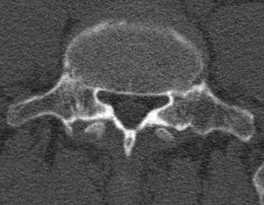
CT of the L4 vertebra, 6 transverse slices.
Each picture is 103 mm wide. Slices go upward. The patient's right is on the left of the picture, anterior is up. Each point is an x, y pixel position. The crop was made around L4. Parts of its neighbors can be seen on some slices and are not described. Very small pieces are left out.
Image 1, axial, parts of L4: right inferior articular process of L4 at (97, 128); left inferior articular process of L4 at (163, 134).
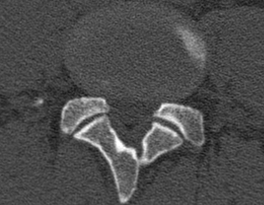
Image 2, axial, parts of L4: vertebral body of L4 at (195, 46); right lamina of L4 at (107, 141); left lamina of L4 at (154, 145); right inferior articular process of L4 at (95, 123); left inferior articular process of L4 at (173, 136); spinous process of L4 at (126, 175).
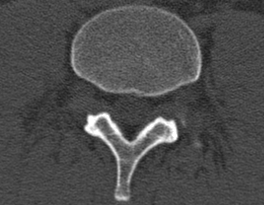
Image 3, axial, parts of L4: vertebral body of L4 at (144, 51); right lamina of L4 at (100, 124); left lamina of L4 at (160, 131); spinous process of L4 at (124, 171).
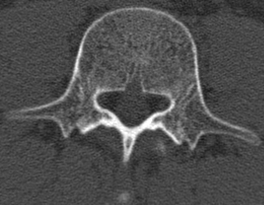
Image 4, axial, parts of L4: vertebral body of L4 at (148, 46); right pedicle of L4 at (78, 91); left pedicle of L4 at (189, 100); right transverse process of L4 at (46, 111); left transverse process of L4 at (217, 125); right lamina and pars region of L4 at (84, 119); left lamina and pars region of L4 at (181, 129).
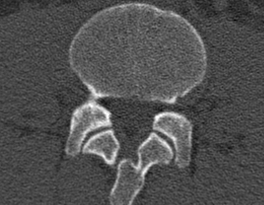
Image 5, axial, parts of L4: vertebral body of L4 at (137, 50); right pedicle of L4 at (92, 99); right superior articular process of L4 at (89, 119); left superior articular process of L4 at (176, 127); right lamina and pars region of L4 at (75, 109).
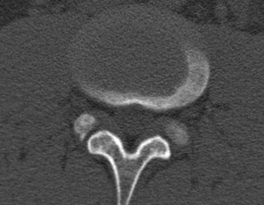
Image 6, axial, parts of L4: right superior articular process of L4 at (84, 122); left superior articular process of L4 at (175, 130).
Widths on image 4: right pedicle about 13 mm, left pedicle about 14 mm. The interpedicular distance on image 4 is about 29 mm. The body is about 48 mm wide and 30 mm deep at mid-height.